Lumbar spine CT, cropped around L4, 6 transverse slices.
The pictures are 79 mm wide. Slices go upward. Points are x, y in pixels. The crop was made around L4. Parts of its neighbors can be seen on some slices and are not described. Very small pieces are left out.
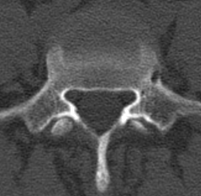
Image 1, axial, parts of L4: right inferior articular process of L4 at (62, 125); left inferior articular process of L4 at (136, 124).
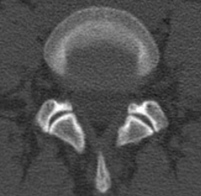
Image 2, axial, parts of L4: vertebral body of L4 at (94, 27); right lamina of L4 at (76, 137); left lamina of L4 at (125, 137); right inferior articular process of L4 at (60, 126); left inferior articular process of L4 at (138, 127); spinous process of L4 at (102, 178).
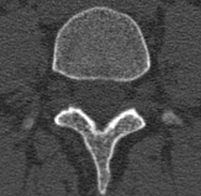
Image 3, axial, parts of L4: vertebral body of L4 at (98, 43); right lamina of L4 at (73, 117); left lamina of L4 at (126, 122); spinous process of L4 at (101, 157).
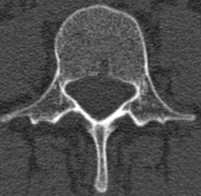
Image 4, axial, parts of L4: vertebral body of L4 at (98, 40); right pedicle of L4 at (57, 89); left pedicle of L4 at (145, 92); right transverse process of L4 at (26, 111); left transverse process of L4 at (172, 114); right lamina and pars region of L4 at (51, 112); left lamina and pars region of L4 at (141, 115); spinous process of L4 at (101, 183).
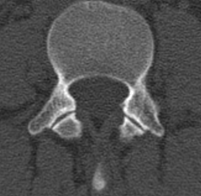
Image 5, axial, parts of L4: vertebral body of L4 at (89, 38); right pedicle of L4 at (61, 88); left pedicle of L4 at (138, 90); right superior articular process of L4 at (46, 118); left superior articular process of L4 at (136, 111); left lamina and pars region of L4 at (152, 106).
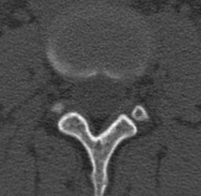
Image 6, axial, parts of L4: right superior articular process of L4 at (58, 107); left superior articular process of L4 at (139, 113).
On image 4 the right pedicle is about 7 mm wide and the left pedicle about 8 mm. On image 4 the pedicles lie about 25 mm apart. The bony canal measures about 16 mm from front to back in the midline. The body is about 39 mm wide and 29 mm deep at mid-height.